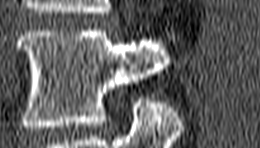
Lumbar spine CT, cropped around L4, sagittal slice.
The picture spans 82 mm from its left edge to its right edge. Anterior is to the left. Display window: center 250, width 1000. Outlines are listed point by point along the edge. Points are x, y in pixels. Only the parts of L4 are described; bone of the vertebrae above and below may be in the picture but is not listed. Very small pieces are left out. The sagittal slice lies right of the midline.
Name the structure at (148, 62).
The right lamina and pars region of L4.
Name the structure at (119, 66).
The right pedicle of L4.
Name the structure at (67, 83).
The vertebral body of L4.
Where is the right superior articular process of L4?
Outline 171,26 176,31 176,37 175,41 170,43 169,54 165,51 151,47 143,39 148,39 154,35 156,40 166,40.
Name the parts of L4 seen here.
The vertebral body, the right pedicle, the right superior articular process and the right lamina and pars region.